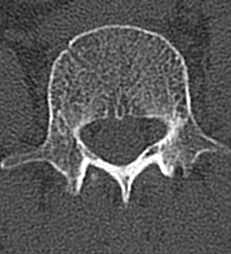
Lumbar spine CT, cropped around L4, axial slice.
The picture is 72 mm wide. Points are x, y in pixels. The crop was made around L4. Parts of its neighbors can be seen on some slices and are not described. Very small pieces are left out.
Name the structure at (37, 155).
The right transverse process of L4.
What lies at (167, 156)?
The left lamina and pars region of L4.
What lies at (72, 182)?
The right superior articular process of L4.
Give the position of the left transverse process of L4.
(202, 143).
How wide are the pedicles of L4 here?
Widths on this slice: right pedicle about 11 mm, left pedicle about 10 mm.